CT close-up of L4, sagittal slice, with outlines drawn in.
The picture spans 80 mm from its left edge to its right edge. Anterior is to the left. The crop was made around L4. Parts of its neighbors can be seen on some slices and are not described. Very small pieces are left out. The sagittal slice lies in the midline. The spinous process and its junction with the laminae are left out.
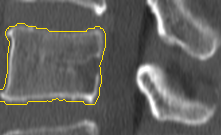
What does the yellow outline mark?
The vertebral body of L4.